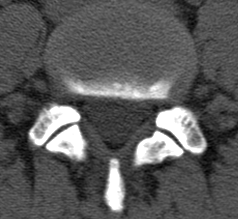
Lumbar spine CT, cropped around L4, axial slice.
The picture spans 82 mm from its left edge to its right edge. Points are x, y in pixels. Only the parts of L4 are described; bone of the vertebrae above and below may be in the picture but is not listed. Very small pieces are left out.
Parts of L4 on this slice: both laminae, both inferior articular processes and the spinous process.
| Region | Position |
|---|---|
| right lamina of L4 | (80, 154) |
| left lamina of L4 | (145, 153) |
| right inferior articular process of L4 | (65, 141) |
| left inferior articular process of L4 | (167, 147) |
| spinous process of L4 | (113, 196) |